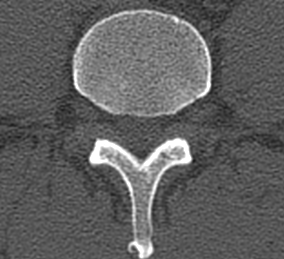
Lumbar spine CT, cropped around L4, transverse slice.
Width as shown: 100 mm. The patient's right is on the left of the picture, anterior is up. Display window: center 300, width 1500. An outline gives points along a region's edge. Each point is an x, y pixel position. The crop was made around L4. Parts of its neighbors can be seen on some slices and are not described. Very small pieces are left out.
The slice cuts L4 through the vertebral body, both laminae and the spinous process.
Position of the vertebral body of L4: outline 133,6 169,11 201,30 213,62 207,97 170,117 133,119 100,111 73,89 69,64 76,41 95,21.
Position of the right lamina of L4: outline 97,137 119,142 139,159 143,159 142,180 126,185 113,168 89,166 87,155.
The left lamina of L4 is at outline 170,137 185,137 189,140 193,148 192,164 169,169 163,174 159,185 151,181 142,181 143,159 158,144.
The spinous process of L4 is at outline 142,180 158,185 158,195 153,207 155,253 147,258 136,258 135,250 129,253 124,249 132,241 126,187 130,182.